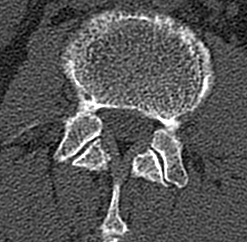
CT close-up of L3, transverse slice.
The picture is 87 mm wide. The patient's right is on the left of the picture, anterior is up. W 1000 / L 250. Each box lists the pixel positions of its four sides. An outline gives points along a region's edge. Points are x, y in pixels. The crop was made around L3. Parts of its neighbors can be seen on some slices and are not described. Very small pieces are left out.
Parts of L3 on this slice: the vertebral body, both pedicles, both superior articular processes and the right lamina and pars region. Width of the right pedicle on this slice: about 8 mm.
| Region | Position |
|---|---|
| vertebral body of L3 | box left=60, top=7, right=216, bottom=123 |
| right pedicle of L3 | box left=71, top=98, right=100, bottom=120 |
| left pedicle of L3 | box left=159, top=121, right=180, bottom=134 |
| right superior articular process of L3 | box left=53, top=118, right=102, bottom=163 |
| left superior articular process of L3 | box left=150, top=129, right=189, bottom=188 |
| right lamina and pars region of L3 | outline (71, 116) (87, 118) (76, 122) (63, 138) (64, 123) |